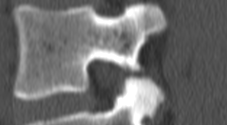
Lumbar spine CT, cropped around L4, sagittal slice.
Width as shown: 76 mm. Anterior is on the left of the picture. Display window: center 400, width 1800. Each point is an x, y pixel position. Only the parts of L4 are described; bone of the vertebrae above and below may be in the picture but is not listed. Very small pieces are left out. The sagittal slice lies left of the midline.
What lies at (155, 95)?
The left inferior articular process of L4.
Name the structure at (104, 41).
The left pedicle of L4.
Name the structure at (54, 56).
The vertebral body of L4.
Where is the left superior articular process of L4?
(143, 19).